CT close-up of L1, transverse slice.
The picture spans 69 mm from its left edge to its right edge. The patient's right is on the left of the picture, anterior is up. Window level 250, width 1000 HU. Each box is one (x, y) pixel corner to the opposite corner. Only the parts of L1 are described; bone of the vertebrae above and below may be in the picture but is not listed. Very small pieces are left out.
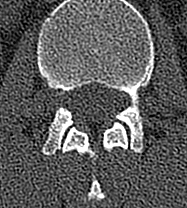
The right lamina of L1 is at box (67, 130) to (92, 156).
The left lamina of L1 is at box (102, 128) to (119, 151).
The right inferior articular process of L1 is at box (61, 127) to (78, 152).
Left inferior articular process of L1: box (110, 122) to (129, 150).
The spinous process of L1 is at box (89, 177) to (104, 199).
The slice cuts L1 through both laminae, both inferior articular processes and the spinous process.